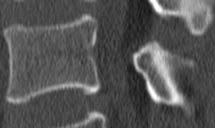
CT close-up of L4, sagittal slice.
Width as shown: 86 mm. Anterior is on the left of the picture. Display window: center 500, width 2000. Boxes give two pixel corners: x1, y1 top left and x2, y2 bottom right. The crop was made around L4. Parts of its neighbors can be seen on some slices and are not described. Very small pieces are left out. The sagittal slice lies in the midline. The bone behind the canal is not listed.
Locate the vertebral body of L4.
Box x1=1 y1=14 x2=104 y2=105.
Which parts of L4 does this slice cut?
The vertebral body.
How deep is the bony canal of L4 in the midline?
The bony canal measures about 14 mm from front to back in the midline.